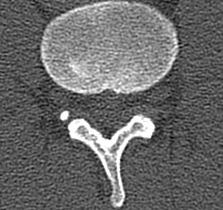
CT close-up of L4, transverse slice.
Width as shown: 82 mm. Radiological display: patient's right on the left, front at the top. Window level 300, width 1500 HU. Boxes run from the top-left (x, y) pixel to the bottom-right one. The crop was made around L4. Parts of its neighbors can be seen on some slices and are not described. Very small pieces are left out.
Findings: The slice cuts L4 through the vertebral body, both laminae and the spinous process.
Vertebral body of L4: box (39, 0) to (180, 96).
Position of the right lamina of L4: box (59, 110) to (112, 153).
Position of the left lamina of L4: box (111, 113) to (156, 151).
The spinous process of L4 is at box (95, 150) to (126, 209).